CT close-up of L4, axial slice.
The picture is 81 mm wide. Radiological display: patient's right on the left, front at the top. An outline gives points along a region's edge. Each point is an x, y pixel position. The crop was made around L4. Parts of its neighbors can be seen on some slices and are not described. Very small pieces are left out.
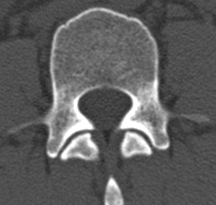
Findings: Parts of L4 on this slice: the vertebral body, both pedicles, both transverse processes, both superior articular processes and both laminae with the pars regions. On this slice the right pedicle is about 10 mm wide and the left pedicle about 10 mm.
Position of the vertebral body of L4: outline (95, 5) (146, 22) (161, 47) (161, 77) (122, 92) (84, 93) (49, 82) (54, 30).
Position of the right pedicle of L4: outline (51, 81) (68, 88) (88, 92) (79, 102) (81, 111) (74, 113) (46, 112) (51, 106).
Left pedicle of L4: outline (158, 76) (161, 79) (159, 97) (166, 108) (129, 108) (132, 103) (131, 101) (122, 90) (138, 86).
Position of the right transverse process of L4: outline (41, 115) (46, 115) (51, 123) (45, 126) (27, 127) (7, 134) (8, 128) (13, 124).
The left transverse process of L4 is at outline (169, 110) (177, 113) (204, 114) (209, 117) (209, 121) (197, 123) (182, 117) (169, 119) (166, 113).
Position of the right superior articular process of L4: outline (80, 111) (91, 119) (92, 131) (75, 133) (57, 158) (46, 158) (44, 146) (46, 137) (51, 134) (62, 119).
The left superior articular process of L4 is at outline (130, 107) (151, 112) (166, 125) (172, 142) (168, 150) (155, 149) (137, 130) (124, 130) (124, 115).
Position of the right lamina and pars region of L4: outline (46, 112) (72, 113) (65, 119) (63, 119) (55, 127) (51, 135) (48, 135) (47, 127) (45, 125) (49, 124) (51, 122) (44, 114).
The left lamina and pars region of L4 is at outline (151, 108) (167, 108) (169, 110) (166, 114) (168, 115) (168, 117) (171, 119) (168, 124) (168, 129) (166, 126) (157, 117) (150, 112) (145, 112) (138, 109) (150, 109).